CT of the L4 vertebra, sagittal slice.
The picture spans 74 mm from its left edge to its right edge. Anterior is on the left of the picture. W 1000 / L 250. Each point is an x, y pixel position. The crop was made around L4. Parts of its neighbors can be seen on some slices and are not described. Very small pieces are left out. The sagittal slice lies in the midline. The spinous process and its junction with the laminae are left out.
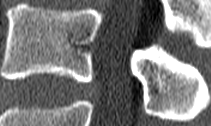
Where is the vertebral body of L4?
(38, 41).
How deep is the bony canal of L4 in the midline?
Midline anteroposterior diameter of the bony canal: about 14 mm.